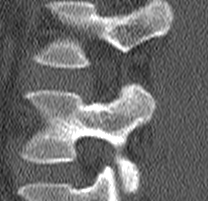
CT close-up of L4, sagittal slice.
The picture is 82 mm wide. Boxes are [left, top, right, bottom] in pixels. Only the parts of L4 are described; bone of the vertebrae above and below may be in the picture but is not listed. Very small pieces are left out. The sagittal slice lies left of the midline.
The slice cuts L4 through the vertebral body, the left pedicle, the left superior articular process, the left lamina and pars region and the left inferior articular process.
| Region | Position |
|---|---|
| vertebral body of L4 | box [21, 90, 85, 164] |
| left pedicle of L4 | box [75, 103, 109, 141] |
| left superior articular process of L4 | box [112, 81, 156, 125] |
| left lamina and pars region of L4 | box [106, 102, 138, 150]; box [114, 155, 134, 164] |
| left inferior articular process of L4 | box [115, 163, 140, 194] |